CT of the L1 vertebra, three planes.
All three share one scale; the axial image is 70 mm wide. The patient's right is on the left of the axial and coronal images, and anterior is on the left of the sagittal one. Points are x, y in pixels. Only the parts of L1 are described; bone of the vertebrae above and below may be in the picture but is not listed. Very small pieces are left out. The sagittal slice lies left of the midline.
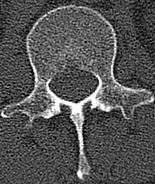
Image 1, axial, parts of L1: vertebral body of L1 at (70, 36); right pedicle of L1 at (41, 87); left pedicle of L1 at (106, 81); right transverse process of L1 at (8, 111); left transverse process of L1 at (138, 97); right lamina and pars region of L1 at (45, 107); left lamina and pars region of L1 at (106, 100); spinous process of L1 at (84, 169).
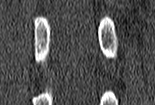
Image 2, coronal, parts of L1: vertebral body of L1 at (42, 58); right pedicle of L1 at (42, 36); left pedicle of L1 at (108, 41).
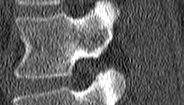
Image 3, sagittal, parts of L1: vertebral body of L1 at (48, 55); left pedicle of L1 at (80, 45); left superior articular process of L1 at (103, 15); left lamina and pars region of L1 at (99, 40).
Summary: Widths on image 1: right pedicle about 7 mm, left pedicle about 8 mm. On image 1 the pedicles lie about 21 mm apart. The bony canal measures about 14 mm from front to back in the midline.